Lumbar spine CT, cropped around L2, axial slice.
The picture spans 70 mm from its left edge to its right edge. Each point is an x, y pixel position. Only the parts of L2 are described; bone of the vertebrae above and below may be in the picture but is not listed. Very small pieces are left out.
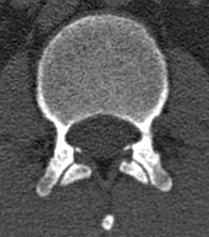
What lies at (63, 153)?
The right superior articular process of L2.
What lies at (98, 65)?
The vertebral body of L2.
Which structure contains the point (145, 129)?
The left pedicle of L2.
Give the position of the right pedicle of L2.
(60, 133).
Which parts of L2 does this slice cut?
The vertebral body, both pedicles and both superior articular processes.